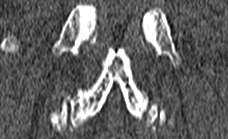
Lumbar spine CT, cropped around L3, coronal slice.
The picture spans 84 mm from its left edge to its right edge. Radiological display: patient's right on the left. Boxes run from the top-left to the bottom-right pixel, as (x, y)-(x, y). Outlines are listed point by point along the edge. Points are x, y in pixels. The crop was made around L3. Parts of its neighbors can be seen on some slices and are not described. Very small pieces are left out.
The slice cuts L3 through the right transverse process, both superior articular processes, both laminae with the pars regions and both inferior articular processes.
The right transverse process of L3 is at box (1, 34)-(22, 55).
The right superior articular process of L3 is at box (57, 4)-(88, 54).
The left superior articular process of L3 is at box (143, 7)-(172, 53).
Right lamina and pars region of L3: box (78, 47)-(115, 122).
Left lamina and pars region of L3, in 2 parts: box (115, 47)-(150, 120); outline (171, 37) (179, 54) (181, 55) (182, 62) (178, 67) (174, 67) (165, 56) (157, 56) (155, 52) (155, 49) (157, 51) (164, 52) (171, 41).
Right inferior articular process of L3: box (68, 92)-(82, 128).
Left inferior articular process of L3: box (146, 101)-(158, 131).